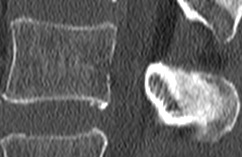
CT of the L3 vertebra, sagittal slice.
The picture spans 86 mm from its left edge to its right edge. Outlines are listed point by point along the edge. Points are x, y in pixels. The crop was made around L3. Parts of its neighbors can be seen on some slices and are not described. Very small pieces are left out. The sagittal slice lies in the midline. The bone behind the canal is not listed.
Parts of L3 on this slice: the vertebral body. The body is about 32 mm high at the front, 27 mm centrally and 31 mm at the back. Midline anteroposterior diameter of the bony canal: about 12 mm.
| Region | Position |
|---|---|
| vertebral body of L3 | outline (17, 15) (67, 24) (117, 21) (109, 109) (79, 100) (28, 106) (0, 100) (11, 62) (9, 21) |